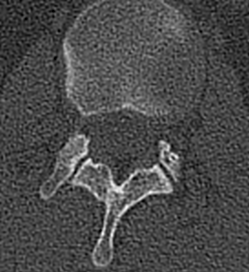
CT of the L1 vertebra, axial slice.
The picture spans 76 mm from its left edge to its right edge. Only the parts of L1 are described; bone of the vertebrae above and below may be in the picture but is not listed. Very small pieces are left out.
Parts of L1 on this slice: both laminae, both inferior articular processes and the spinous process.